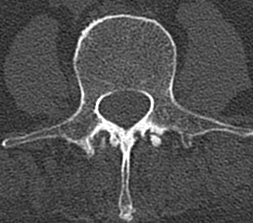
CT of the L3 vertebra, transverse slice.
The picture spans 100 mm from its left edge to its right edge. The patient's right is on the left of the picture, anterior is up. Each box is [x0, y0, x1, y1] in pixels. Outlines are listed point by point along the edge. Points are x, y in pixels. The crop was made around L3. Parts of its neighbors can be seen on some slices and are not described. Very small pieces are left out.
Of L3, the slice shows the vertebral body, both pedicles, both transverse processes, the right superior articular process, both laminae with the pars regions and the spinous process. On this slice the right pedicle is about 8 mm wide and the left pedicle about 10 mm.
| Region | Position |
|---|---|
| vertebral body of L3 | box [73, 12, 178, 96] |
| right pedicle of L3 | box [72, 88, 106, 115] |
| left pedicle of L3 | box [146, 81, 184, 111] |
| right transverse process of L3 | outline 63,120 68,120 68,125 63,139 39,140 13,148 1,145 5,138 20,136 |
| left transverse process of L3 | box [183, 107, 252, 138] |
| right superior articular process of L3 | box [80, 139, 94, 158] |
| right lamina and pars region of L3 | box [63, 113, 127, 151] |
| left lamina and pars region of L3 | box [127, 111, 196, 150] |
| spinous process of L3 | box [116, 149, 136, 222] |